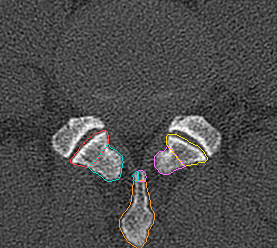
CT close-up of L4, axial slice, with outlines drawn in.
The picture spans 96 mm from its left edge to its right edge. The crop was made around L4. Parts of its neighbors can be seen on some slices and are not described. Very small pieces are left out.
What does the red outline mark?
The right inferior articular process of L4.
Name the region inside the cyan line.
The right lamina of L4.
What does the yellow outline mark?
The left inferior articular process of L4.
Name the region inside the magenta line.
The left lamina of L4.
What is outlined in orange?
The spinous process of L4.